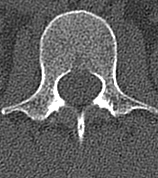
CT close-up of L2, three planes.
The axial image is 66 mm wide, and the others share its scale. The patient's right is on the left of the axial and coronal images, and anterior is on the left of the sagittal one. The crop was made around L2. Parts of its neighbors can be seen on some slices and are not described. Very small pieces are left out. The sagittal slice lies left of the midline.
Image 1, axial, parts of L2: the vertebral body, both pedicles, both transverse processes, the right superior articular process, both laminae with the pars regions and the spinous process.
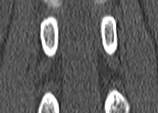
Image 2, coronal, parts of L2: both pedicles.
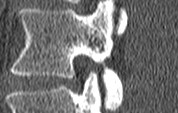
Image 3, sagittal, parts of L2: the vertebral body, the left pedicle, the left superior articular process, the left lamina and pars region and the left inferior articular process.
Summary: On image 1 the right pedicle is about 7 mm wide.